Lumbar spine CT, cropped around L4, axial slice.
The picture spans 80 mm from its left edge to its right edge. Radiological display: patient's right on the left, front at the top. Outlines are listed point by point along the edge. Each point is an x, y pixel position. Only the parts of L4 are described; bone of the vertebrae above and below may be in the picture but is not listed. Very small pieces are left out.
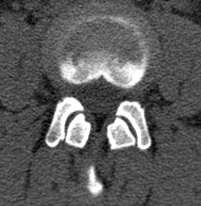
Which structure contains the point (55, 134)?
The right superior articular process of L4.
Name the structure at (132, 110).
The left superior articular process of L4.
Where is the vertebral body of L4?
Outline (93, 15) (127, 15) (141, 25) (149, 40) (150, 58) (146, 76) (135, 87) (123, 89) (104, 81) (75, 85) (59, 74) (58, 57) (87, 51) (89, 41) (99, 40) (103, 45) (112, 41) (112, 29) (107, 31) (94, 24) (90, 25) (89, 31) (68, 33) (71, 21), leaving out outline (125, 40) (129, 43) (131, 42) (136, 48) (132, 54) (132, 57) (125, 56) (124, 53) (120, 51) (120, 45) (126, 47) (130, 46) (129, 44) (129, 45) (125, 43).
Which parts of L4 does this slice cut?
The vertebral body and both superior articular processes.